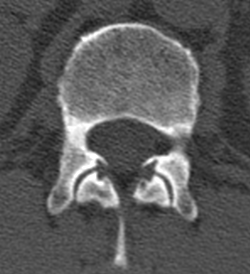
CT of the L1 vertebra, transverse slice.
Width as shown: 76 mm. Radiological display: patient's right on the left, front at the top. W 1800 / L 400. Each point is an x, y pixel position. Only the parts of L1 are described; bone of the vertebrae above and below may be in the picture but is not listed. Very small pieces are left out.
Parts of L1 on this slice: the vertebral body, both pedicles and both superior articular processes.
Position of the vertebral body of L1: (127, 70).
Right pedicle of L1: (73, 132).
Position of the left pedicle of L1: (177, 137).
Right superior articular process of L1: (77, 160).
Left superior articular process of L1: (174, 168).